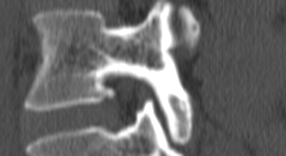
Lumbar spine CT, cropped around L4, sagittal slice.
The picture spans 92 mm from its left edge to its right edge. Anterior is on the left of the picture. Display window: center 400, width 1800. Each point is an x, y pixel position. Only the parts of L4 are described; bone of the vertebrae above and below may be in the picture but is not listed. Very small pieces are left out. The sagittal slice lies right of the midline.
Of L4, the slice shows the vertebral body, the right pedicle, the right superior articular process, the right lamina and pars region and the right inferior articular process.
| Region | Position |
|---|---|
| vertebral body of L4 | (74, 65) |
| right pedicle of L4 | (127, 48) |
| right superior articular process of L4 | (158, 23) |
| right lamina and pars region of L4 | (161, 72) |
| right inferior articular process of L4 | (178, 112) |